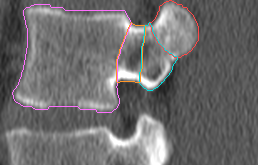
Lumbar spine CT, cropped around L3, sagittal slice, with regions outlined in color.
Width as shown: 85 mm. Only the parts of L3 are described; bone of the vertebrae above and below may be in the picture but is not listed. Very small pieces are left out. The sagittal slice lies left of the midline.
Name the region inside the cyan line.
The left lamina and pars region of L3.
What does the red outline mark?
The left superior articular process of L3.
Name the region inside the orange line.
The left pedicle of L3.
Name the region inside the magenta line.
The vertebral body of L3.